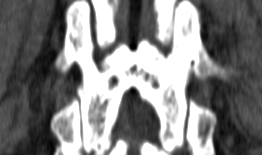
CT close-up of L4, coronal slice.
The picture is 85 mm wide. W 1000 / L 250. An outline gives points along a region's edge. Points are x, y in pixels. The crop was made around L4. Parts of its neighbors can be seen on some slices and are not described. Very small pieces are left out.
The right superior articular process of L4 is at outline 74,0 87,0 91,7 93,45 86,48 71,48 65,42 65,13.
Left superior articular process of L4: outline 181,0 190,0 200,12 200,37 191,49 171,43 174,13.
Position of the right lamina and pars region of L4: outline 64,40 72,48 94,45 94,59 100,69 103,58 115,46 123,43 134,51 134,88 123,98 111,137 97,108 77,101 81,82 78,66 76,64 65,74 52,70.
The left lamina and pars region of L4 is at outline 201,33 207,51 225,67 227,78 193,77 187,87 188,100 173,104 159,121 134,88 134,50 145,39 166,55 172,43 190,48.
The right inferior articular process of L4 is at outline 78,101 85,101 86,104 97,107 103,116 110,145 101,154 86,153 83,149.
Left inferior articular process of L4: outline 188,100 183,147 164,154 159,140 160,120 172,104.
Findings: Parts of L4 on this slice: both superior articular processes, both laminae with the pars regions and both inferior articular processes.